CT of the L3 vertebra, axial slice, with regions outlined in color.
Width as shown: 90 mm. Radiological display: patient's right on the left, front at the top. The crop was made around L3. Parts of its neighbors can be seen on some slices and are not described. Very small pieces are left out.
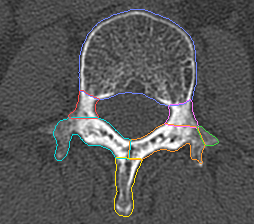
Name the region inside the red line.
The right pedicle of L3.
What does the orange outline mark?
The left lamina and pars region of L3.
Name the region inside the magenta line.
The left pedicle of L3.
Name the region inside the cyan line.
The right lamina and pars region of L3.
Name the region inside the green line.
The left transverse process of L3.
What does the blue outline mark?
The vertebral body of L3.
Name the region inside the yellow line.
The spinous process of L3.